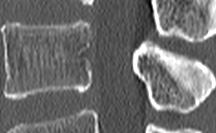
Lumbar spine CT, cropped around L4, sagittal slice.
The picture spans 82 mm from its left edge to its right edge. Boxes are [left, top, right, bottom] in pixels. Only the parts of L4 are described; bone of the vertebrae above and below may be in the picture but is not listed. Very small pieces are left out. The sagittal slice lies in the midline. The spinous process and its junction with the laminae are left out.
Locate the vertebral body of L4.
Box [0, 20, 95, 100].
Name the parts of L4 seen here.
The vertebral body.
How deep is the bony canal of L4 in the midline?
Midline anteroposterior diameter of the bony canal: about 16 mm.